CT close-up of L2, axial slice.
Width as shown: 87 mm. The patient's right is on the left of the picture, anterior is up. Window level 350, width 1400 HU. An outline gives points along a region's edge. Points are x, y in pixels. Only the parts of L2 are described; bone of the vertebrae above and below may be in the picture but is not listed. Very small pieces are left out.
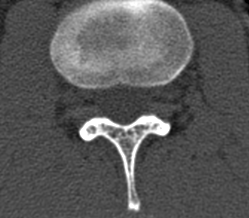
Parts of L2 on this slice: the vertebral body, both laminae and the spinous process.
Position of the vertebral body of L2: outline 91,0 172,3 193,32 194,60 159,89 95,92 68,85 49,62 48,42 64,15.
The right lamina of L2 is at outline 95,116 106,116 116,122 126,124 128,127 128,147 117,150 102,137 89,143 83,141 79,137 80,125.
The left lamina of L2 is at outline 145,113 156,114 168,121 171,124 171,132 166,137 150,135 140,147 128,147 128,128 126,124.
Position of the spinous process of L2: outline 127,147 139,147 135,169 135,183 141,206 139,212 127,208 126,185 118,152.